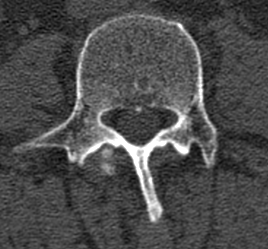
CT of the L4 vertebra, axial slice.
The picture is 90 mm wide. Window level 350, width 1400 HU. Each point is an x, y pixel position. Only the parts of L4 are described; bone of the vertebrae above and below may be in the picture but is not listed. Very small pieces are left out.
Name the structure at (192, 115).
The left pedicle of L4.
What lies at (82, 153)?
The right superior articular process of L4.
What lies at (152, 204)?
The spinous process of L4.
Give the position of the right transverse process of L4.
(58, 137).